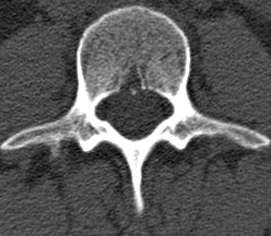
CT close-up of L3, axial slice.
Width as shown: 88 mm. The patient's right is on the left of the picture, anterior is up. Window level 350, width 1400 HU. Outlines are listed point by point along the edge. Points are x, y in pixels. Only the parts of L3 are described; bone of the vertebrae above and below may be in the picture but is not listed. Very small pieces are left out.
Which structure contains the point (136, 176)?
The spinous process of L3.
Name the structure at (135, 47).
The vertebral body of L3.
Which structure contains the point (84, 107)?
The right pedicle of L3.
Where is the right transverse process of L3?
Outline 58,120 57,135 51,145 33,144 6,153 0,150 0,144 11,135.
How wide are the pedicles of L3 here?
Widths on this slice: right pedicle about 8 mm, left pedicle about 7 mm.